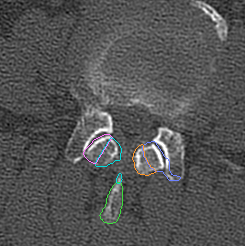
CT close-up of L3, axial slice, with regions outlined in color.
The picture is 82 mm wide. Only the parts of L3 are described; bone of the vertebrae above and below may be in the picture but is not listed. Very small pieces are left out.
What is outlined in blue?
The left inferior articular process of L3.
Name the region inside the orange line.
The left lamina of L3.
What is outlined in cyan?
The right lamina of L3.
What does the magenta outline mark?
The right inferior articular process of L3.
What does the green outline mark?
The spinous process of L3.